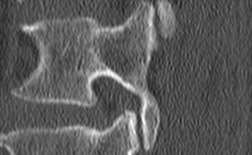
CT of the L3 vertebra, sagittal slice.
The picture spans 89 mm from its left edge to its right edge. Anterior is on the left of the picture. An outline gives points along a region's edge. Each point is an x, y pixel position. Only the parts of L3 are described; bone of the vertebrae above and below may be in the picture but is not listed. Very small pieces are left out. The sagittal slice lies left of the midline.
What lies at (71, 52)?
The vertebral body of L3.
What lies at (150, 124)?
The left inferior articular process of L3.
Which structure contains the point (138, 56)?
The left lamina and pars region of L3.
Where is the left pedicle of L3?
Outline 118,24 127,24 123,85 105,77 105,56 109,30 113,25.
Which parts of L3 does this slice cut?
The vertebral body, the left pedicle, the left superior articular process, the left lamina and pars region and the left inferior articular process.